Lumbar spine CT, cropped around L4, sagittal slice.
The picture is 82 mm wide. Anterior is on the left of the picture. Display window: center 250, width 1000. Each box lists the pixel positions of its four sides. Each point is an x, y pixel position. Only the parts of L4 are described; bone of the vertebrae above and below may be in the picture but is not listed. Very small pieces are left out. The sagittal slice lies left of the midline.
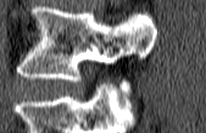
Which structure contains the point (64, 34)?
The vertebral body of L4.
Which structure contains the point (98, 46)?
The left pedicle of L4.
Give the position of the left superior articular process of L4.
Box left=119, top=12, right=158, bottom=57.
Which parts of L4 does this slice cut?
The vertebral body, the left pedicle, the left superior articular process, the left lamina and pars region and the left inferior articular process.